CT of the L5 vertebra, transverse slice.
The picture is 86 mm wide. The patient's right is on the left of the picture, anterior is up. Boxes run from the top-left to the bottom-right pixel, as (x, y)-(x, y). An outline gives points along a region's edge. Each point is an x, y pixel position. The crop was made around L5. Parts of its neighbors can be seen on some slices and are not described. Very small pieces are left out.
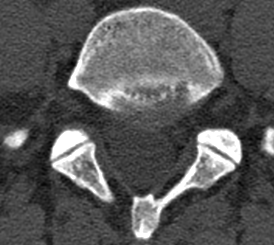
The slice cuts L5 through the vertebral body, both laminae, both inferior articular processes and the spinous process.
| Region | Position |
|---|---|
| vertebral body of L5 | box (63, 6)-(225, 112) |
| right lamina of L5 | box (68, 157)-(113, 202) |
| left lamina of L5 | outline (197, 157) (202, 168) (213, 179) (219, 180) (213, 188) (208, 190) (194, 188) (160, 210) (155, 206) (154, 200) (141, 199) (141, 192) (144, 194) (151, 192) (157, 197) (165, 191) |
| right inferior articular process of L5 | box (49, 141)-(98, 180) |
| left inferior articular process of L5 | box (196, 144)-(236, 181) |
| spinous process of L5 | box (126, 199)-(160, 239) |